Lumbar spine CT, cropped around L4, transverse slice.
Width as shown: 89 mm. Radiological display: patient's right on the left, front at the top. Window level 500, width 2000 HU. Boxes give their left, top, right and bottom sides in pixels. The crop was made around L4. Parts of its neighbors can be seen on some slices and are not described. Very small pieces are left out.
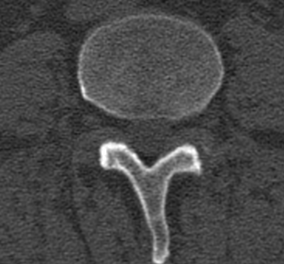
The slice cuts L4 through the vertebral body, both laminae and the spinous process.
The vertebral body of L4 is at box left=77, top=6, right=225, bottom=122.
Right lamina of L4: box left=96, top=138, right=153, bottom=191.
The left lamina of L4 is at box left=152, top=141, right=201, bottom=187.
Position of the spinous process of L4: box left=134, top=183, right=173, bottom=263.